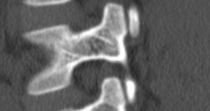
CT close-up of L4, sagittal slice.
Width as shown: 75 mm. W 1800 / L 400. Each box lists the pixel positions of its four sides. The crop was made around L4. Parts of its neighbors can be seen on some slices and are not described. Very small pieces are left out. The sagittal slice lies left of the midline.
Of L4, the slice shows the vertebral body, the left pedicle, the left superior articular process, the left lamina and pars region and the left inferior articular process.
Position of the vertebral body of L4: box left=22, top=23, right=74, bottom=97.
The left pedicle of L4 is at box left=65, top=23, right=105, bottom=69.
Position of the left superior articular process of L4: box left=100, top=2, right=129, bottom=39.
The left lamina and pars region of L4 is at box left=103, top=26, right=128, bottom=68.
Left inferior articular process of L4: box left=123, top=79, right=138, bottom=104.